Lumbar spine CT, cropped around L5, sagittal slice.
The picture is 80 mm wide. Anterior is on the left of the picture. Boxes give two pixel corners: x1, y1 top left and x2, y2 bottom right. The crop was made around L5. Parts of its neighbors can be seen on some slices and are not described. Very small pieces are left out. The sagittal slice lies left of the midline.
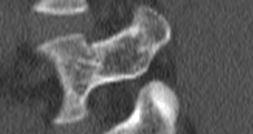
Of L5, the slice shows the vertebral body, the left pedicle, the left superior articular process and the left lamina and pars region.
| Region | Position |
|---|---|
| vertebral body of L5 | box x1=37 y1=34 x2=90 y2=124 |
| left pedicle of L5 | box x1=86 y1=34 x2=122 y2=90 |
| left superior articular process of L5 | box x1=124 y1=5 x2=171 y2=44 |
| left lamina and pars region of L5 | box x1=118 y1=30 x2=163 y2=78 |